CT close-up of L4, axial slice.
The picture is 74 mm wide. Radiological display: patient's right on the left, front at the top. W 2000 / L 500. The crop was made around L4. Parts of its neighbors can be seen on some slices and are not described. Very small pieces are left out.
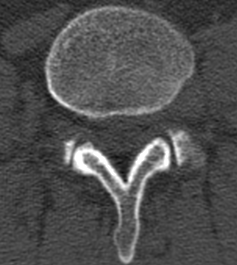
Of L4, the slice shows the vertebral body, both laminae, the left inferior articular process and the spinous process.